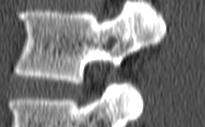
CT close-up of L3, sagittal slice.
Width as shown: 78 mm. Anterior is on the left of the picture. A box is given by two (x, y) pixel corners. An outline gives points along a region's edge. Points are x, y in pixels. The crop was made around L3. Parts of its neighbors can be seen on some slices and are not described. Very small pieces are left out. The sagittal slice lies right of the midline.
Vertebral body of L3: box (13, 10)-(101, 84).
Position of the right pedicle of L3: box (92, 20)-(114, 63).
Right superior articular process of L3: box (115, 0)-(167, 48).
Right lamina and pars region of L3: outline (114, 20) (123, 35) (141, 48) (129, 55) (118, 67) (112, 64).
Of L3, the slice shows the vertebral body, the right pedicle, the right superior articular process and the right lamina and pars region.